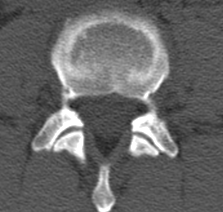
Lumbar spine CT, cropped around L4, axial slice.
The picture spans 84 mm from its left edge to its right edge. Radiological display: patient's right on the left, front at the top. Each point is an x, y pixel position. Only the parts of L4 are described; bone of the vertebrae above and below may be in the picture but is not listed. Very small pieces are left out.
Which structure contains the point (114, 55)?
The vertebral body of L4.
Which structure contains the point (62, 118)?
The right superior articular process of L4.
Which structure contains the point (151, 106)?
The left pedicle of L4.
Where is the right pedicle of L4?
(66, 99).